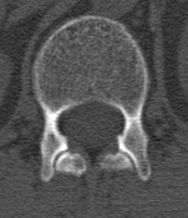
CT of the L1 vertebra, axial slice.
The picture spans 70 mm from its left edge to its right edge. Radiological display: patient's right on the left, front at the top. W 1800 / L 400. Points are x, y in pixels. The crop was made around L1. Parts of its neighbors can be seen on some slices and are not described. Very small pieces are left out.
Of L1, the slice shows the vertebral body, both pedicles, both superior articular processes and both laminae with the pars regions.
The vertebral body of L1 is at (92, 58).
Position of the right pedicle of L1: (50, 121).
Position of the left pedicle of L1: (133, 118).
Right superior articular process of L1: (53, 144).
Left superior articular process of L1: (134, 145).
Position of the right lamina and pars region of L1: (46, 130).
Left lamina and pars region of L1: (140, 131).